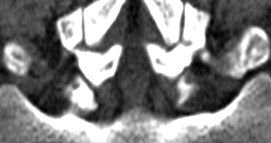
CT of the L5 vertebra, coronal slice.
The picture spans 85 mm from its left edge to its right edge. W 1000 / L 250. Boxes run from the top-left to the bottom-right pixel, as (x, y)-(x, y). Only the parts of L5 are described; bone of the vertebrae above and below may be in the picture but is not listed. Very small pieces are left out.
Of L5, the slice shows both transverse processes, both superior articular processes and both laminae with the pars regions.
Position of the right transverse process of L5: box (1, 41)-(34, 75).
Position of the left transverse process of L5: box (223, 24)-(270, 81).
Right superior articular process of L5: box (55, 8)-(83, 47).
Position of the left superior articular process of L5: box (180, 3)-(211, 44).
Right lamina and pars region of L5: box (64, 43)-(124, 86).
The left lamina and pars region of L5 is at box (146, 40)-(226, 78).